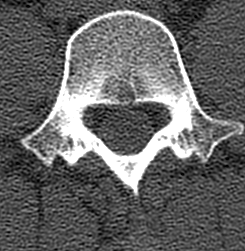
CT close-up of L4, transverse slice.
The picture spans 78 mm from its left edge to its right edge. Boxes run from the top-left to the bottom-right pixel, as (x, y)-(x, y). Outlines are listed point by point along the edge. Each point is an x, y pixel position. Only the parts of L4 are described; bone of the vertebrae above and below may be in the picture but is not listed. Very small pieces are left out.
Vertebral body of L4: box (58, 8)-(192, 106).
Position of the right pedicle of L4: box (36, 91)-(95, 135).
Left pedicle of L4: box (155, 84)-(214, 129).
Position of the right transverse process of L4: box (17, 129)-(51, 148).
Position of the left transverse process of L4: box (208, 119)-(244, 140).
The right lamina and pars region of L4 is at outline (94, 131) (109, 147) (128, 154) (130, 187) (126, 189) (93, 152) (87, 154) (69, 168) (59, 156) (54, 162) (53, 169) (48, 169) (27, 148) (44, 142) (51, 135) (71, 135).
Left lamina and pars region of L4: outline (189, 126) (210, 126) (208, 131) (211, 136) (218, 140) (223, 139) (212, 154) (208, 164) (203, 167) (193, 157) (185, 162) (178, 161) (170, 149) (166, 149) (152, 161) (139, 187) (130, 187) (128, 153) (132, 151) (137, 153) (162, 127) (167, 129).
Spinous process of L4: box (127, 186)-(140, 201).
- Parts of L4 on this slice: the vertebral body, both pedicles, both transverse processes, both laminae with the pars regions and the spinous process.
- On this slice the right pedicle is about 11 mm wide and the left pedicle about 10 mm.
- On this slice the pedicles lie about 27 mm apart.